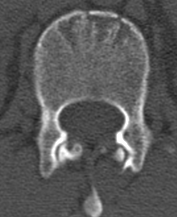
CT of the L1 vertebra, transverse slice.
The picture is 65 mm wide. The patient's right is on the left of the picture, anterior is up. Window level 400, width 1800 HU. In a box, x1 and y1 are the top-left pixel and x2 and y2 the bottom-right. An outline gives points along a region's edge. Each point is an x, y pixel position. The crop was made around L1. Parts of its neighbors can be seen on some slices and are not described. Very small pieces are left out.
The slice cuts L1 through the vertebral body, both pedicles, both superior articular processes and both laminae with the pars regions. Widths on this slice: right pedicle about 7 mm, left pedicle about 8 mm. On this slice the pedicles lie about 22 mm apart.
Position of the vertebral body of L1: box x1=32 y1=10 x2=151 y2=109.
Position of the right pedicle of L1: box x1=40 y1=103 x2=64 y2=123.
Left pedicle of L1: box x1=118 y1=105 x2=145 y2=124.
Position of the right superior articular process of L1: box x1=38 y1=128 x2=67 y2=179.
Left superior articular process of L1: box x1=116 y1=127 x2=151 y2=173.
Position of the right lamina and pars region of L1: outline 50,121 59,121 61,126 68,132 68,137 64,132 56,128 38,148 36,144 36,135 40,123 48,123.
Left lamina and pars region of L1: box x1=122 y1=123 x2=152 y2=139.